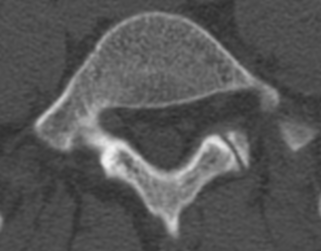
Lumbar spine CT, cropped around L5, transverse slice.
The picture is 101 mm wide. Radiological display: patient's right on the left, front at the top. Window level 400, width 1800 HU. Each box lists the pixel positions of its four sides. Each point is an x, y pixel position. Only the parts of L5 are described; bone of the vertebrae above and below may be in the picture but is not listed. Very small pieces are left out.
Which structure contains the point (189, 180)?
The left lamina and pars region of L5.
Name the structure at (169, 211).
The spinous process of L5.
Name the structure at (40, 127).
The right transverse process of L5.
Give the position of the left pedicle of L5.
Box left=246, top=78, right=277, bottom=107.
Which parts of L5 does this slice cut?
The vertebral body, both pedicles, the right transverse process, both laminae with the pars regions, the left inferior articular process and the spinous process.